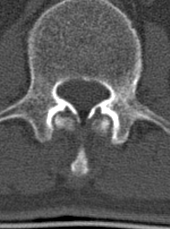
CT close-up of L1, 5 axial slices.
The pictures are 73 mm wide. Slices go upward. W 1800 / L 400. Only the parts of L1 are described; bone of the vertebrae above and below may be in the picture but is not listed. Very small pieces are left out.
Image 1, axial, parts of L1: the left lamina, both inferior articular processes and the spinous process.
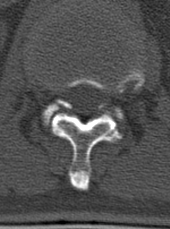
Image 2, axial, parts of L1: the vertebral body, both laminae, the right inferior articular process and the spinous process.
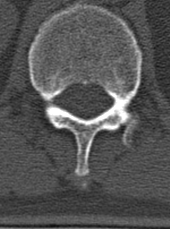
Image 3, axial, parts of L1: the vertebral body, both pedicles, both laminae with the pars regions and the spinous process.
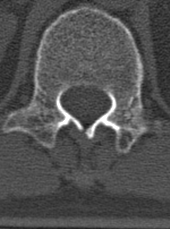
Image 4, axial, parts of L1: the vertebral body, both pedicles, both transverse processes, both superior articular processes and both laminae with the pars regions.
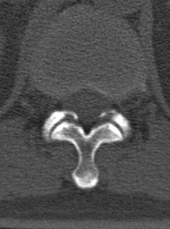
Image 5, axial, parts of L1: both superior articular processes.
- On image 4 the left pedicle is about 12 mm wide.
- The bony canal measures about 15 mm from front to back in the midline.
- The body is about 46 mm wide and 33 mm deep at mid-height.